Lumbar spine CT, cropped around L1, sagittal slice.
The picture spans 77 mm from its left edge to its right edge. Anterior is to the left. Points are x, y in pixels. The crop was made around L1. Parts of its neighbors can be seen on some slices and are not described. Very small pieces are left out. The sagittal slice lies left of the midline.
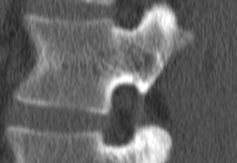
- Of L1, the slice shows the vertebral body, the left pedicle, the left superior articular process and the left lamina and pars region.
The vertebral body of L1 is at (73, 70).
Position of the left pedicle of L1: (123, 59).
Position of the left superior articular process of L1: (160, 29).
Left lamina and pars region of L1: (149, 64).